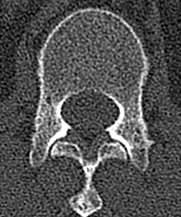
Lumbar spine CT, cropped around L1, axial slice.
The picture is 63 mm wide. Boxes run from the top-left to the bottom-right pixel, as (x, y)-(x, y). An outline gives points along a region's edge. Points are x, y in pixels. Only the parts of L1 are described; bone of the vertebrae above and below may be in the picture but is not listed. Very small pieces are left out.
Position of the vertebral body of L1: box (37, 8)-(150, 107).
Right pedicle of L1: box (36, 102)-(62, 116).
The left pedicle of L1 is at box (118, 105)-(143, 120).
Right superior articular process of L1: box (28, 121)-(67, 167).
Left superior articular process of L1: box (110, 127)-(149, 171).
The right lamina and pars region of L1 is at outline (36, 115) (61, 116) (71, 126) (71, 129) (67, 131) (66, 125) (63, 121) (47, 122) (38, 128) (32, 138) (32, 134) (34, 132) (34, 119).
Left lamina and pars region of L1: outline (118, 118) (145, 122) (149, 133) (149, 150) (136, 134) (122, 127) (113, 128) (110, 133) (107, 131).
- Parts of L1 on this slice: the vertebral body, both pedicles, both superior articular processes and both laminae with the pars regions.
- Width of the left pedicle on this slice: about 9 mm.